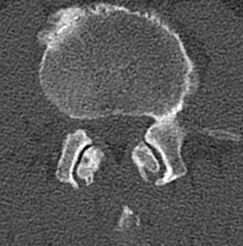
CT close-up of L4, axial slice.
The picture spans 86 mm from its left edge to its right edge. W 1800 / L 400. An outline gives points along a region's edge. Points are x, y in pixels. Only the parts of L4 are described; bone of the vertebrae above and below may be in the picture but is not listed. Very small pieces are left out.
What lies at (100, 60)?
The vertebral body of L4.
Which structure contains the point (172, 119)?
The left pedicle of L4.
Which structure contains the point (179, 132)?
The left lamina and pars region of L4.
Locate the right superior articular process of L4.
Outline 76,129 86,130 92,143 81,152 76,163 74,177 78,186 74,188 59,182 54,173 65,136.